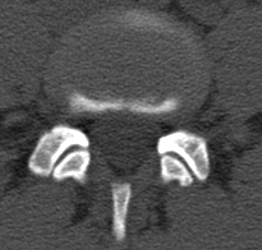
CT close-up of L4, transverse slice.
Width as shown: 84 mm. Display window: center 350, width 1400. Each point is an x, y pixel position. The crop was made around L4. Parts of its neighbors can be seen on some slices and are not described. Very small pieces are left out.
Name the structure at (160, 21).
The vertebral body of L4.
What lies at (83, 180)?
The right lamina of L4.
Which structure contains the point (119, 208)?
The spinous process of L4.
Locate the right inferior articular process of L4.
(73, 163).